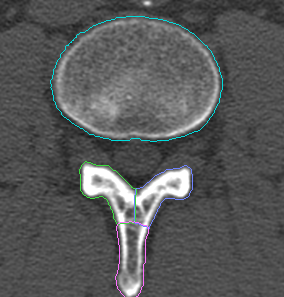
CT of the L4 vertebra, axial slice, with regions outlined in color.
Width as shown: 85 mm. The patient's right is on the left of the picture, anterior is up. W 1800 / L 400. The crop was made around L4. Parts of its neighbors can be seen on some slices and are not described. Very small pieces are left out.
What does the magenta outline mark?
The spinous process of L4.
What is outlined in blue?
The left lamina of L4.
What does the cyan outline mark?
The vertebral body of L4.
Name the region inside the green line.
The right lamina of L4.